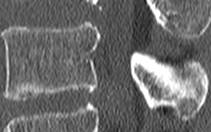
Lumbar spine CT, cropped around L4, sagittal slice.
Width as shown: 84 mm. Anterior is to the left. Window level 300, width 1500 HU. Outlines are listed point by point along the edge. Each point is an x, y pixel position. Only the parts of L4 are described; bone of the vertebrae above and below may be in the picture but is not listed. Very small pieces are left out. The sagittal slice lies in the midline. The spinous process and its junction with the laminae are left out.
Of L4, the slice shows the vertebral body. The body is about 30 mm high at the front, 25 mm centrally and 28 mm at the back.
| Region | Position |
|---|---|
| vertebral body of L4 | outline (82, 22) (93, 22) (101, 32) (94, 56) (98, 76) (94, 93) (64, 90) (22, 100) (3, 98) (6, 67) (2, 29) (15, 24) (75, 27) |